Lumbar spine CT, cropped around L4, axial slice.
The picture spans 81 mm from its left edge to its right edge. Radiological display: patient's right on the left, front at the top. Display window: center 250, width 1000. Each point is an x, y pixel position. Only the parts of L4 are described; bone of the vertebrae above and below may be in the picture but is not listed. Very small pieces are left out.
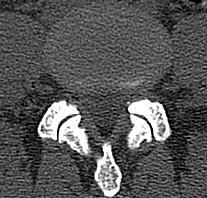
Of L4, the slice shows both laminae, both inferior articular processes and the spinous process.
Position of the right lamina of L4: (80, 143).
Left lamina of L4: (132, 142).
Position of the right inferior articular process of L4: (68, 129).
Position of the left inferior articular process of L4: (140, 127).
Position of the spinous process of L4: (108, 175).